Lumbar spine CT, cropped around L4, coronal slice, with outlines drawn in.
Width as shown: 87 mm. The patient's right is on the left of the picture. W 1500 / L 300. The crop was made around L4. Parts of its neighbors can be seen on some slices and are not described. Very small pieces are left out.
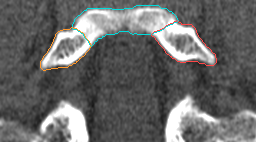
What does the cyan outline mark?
The vertebral body of L4.
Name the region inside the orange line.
The right pedicle of L4.
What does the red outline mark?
The left pedicle of L4.